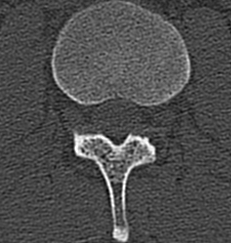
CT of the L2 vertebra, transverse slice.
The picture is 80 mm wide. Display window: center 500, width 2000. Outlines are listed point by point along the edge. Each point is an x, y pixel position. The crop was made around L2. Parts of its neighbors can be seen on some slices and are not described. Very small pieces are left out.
Parts of L2 on this slice: the vertebral body, both laminae and the spinous process.
Vertebral body of L2: outline (111, 0) (153, 9) (183, 32) (192, 82) (168, 105) (137, 109) (119, 102) (84, 109) (53, 84) (48, 55) (64, 21).
The right lamina of L2 is at outline (73, 131) (101, 132) (116, 143) (117, 169) (99, 169) (90, 160) (76, 157) (73, 152).
The left lamina of L2 is at outline (129, 133) (148, 136) (156, 145) (157, 159) (154, 163) (134, 169) (117, 169) (116, 144) (122, 142).
Spinous process of L2: outline (100, 169) (132, 169) (126, 195) (130, 234) (125, 242) (114, 240) (111, 236) (109, 198).